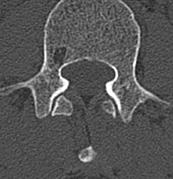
CT of the L1 vertebra, 6 axial slices.
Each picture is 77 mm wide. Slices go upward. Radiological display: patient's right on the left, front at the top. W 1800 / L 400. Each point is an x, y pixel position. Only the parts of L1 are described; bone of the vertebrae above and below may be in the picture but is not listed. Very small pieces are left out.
Image 1, axial, parts of L1: right inferior articular process of L1 at (62, 106); left inferior articular process of L1 at (108, 106); spinous process of L1 at (86, 155).
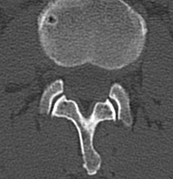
Image 2, axial, parts of L1: right lamina of L1 at (72, 113); left lamina of L1 at (97, 115); right inferior articular process of L1 at (59, 106); left inferior articular process of L1 at (109, 109); spinous process of L1 at (91, 159).
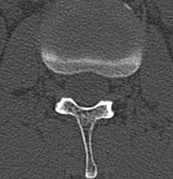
Image 3, axial, parts of L1: vertebral body of L1 at (127, 62); right lamina of L1 at (66, 105); left lamina of L1 at (103, 109); spinous process of L1 at (91, 171).
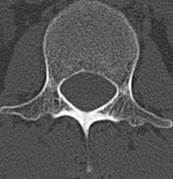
Image 4, axial, parts of L1: vertebral body of L1 at (87, 37); right pedicle of L1 at (53, 88); left pedicle of L1 at (124, 92); right transverse process of L1 at (23, 110); left transverse process of L1 at (147, 117); right lamina and pars region of L1 at (55, 107); left lamina and pars region of L1 at (116, 111); spinous process of L1 at (85, 128).
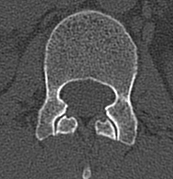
Image 5, axial, parts of L1: vertebral body of L1 at (90, 45); right pedicle of L1 at (50, 92); left pedicle of L1 at (120, 96); right superior articular process of L1 at (47, 121); left superior articular process of L1 at (126, 132); right lamina and pars region of L1 at (47, 101); left lamina and pars region of L1 at (127, 108).
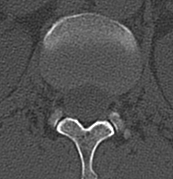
Image 6, axial, parts of L1: vertebral body of L1 at (80, 28); right superior articular process of L1 at (55, 116); left superior articular process of L1 at (114, 116).
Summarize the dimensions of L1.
Summary: On image 4 the right pedicle is about 8 mm wide and the left pedicle about 7 mm. The interpedicular distance on image 4 is about 24 mm. Midline anteroposterior diameter of the bony canal: about 16 mm. The body is about 41 mm wide and 30 mm deep at mid-height.